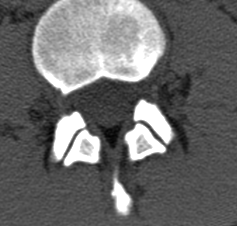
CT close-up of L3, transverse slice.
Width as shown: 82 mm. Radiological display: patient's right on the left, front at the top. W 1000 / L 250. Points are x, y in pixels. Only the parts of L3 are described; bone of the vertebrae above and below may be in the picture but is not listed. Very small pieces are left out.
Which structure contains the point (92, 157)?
The right lamina of L3.
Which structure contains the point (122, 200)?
The spinous process of L3.
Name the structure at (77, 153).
The right inferior articular process of L3.
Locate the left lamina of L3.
(135, 151).